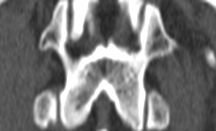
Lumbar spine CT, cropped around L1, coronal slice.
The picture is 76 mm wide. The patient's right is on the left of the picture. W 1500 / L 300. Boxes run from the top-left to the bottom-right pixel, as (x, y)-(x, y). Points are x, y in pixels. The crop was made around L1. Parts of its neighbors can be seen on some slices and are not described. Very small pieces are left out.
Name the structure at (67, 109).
The right inferior articular process of L1.
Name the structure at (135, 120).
The left inferior articular process of L1.
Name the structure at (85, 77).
The right lamina and pars region of L1.
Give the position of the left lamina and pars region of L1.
Box (106, 30)-(177, 122).